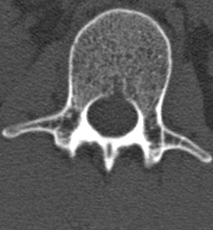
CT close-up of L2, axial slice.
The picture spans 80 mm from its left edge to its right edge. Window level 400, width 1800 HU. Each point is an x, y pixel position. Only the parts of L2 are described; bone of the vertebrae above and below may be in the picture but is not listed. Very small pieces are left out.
Parts of L2 on this slice: the vertebral body, both pedicles, both transverse processes, the right superior articular process, both laminae with the pars regions and the spinous process. On this slice the right pedicle is about 9 mm wide and the left pedicle about 10 mm. The interpedicular distance on this slice is about 17 mm.
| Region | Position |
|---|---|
| vertebral body of L2 | (123, 51) |
| right pedicle of L2 | (76, 107) |
| left pedicle of L2 | (152, 115) |
| right transverse process of L2 | (41, 124) |
| left transverse process of L2 | (180, 142) |
| right superior articular process of L2 | (71, 150) |
| right lamina and pars region of L2 | (77, 133) |
| left lamina and pars region of L2 | (154, 141) |
| spinous process of L2 | (109, 161) |